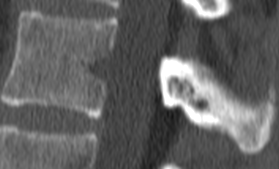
Lumbar spine CT, cropped around L2, sagittal slice.
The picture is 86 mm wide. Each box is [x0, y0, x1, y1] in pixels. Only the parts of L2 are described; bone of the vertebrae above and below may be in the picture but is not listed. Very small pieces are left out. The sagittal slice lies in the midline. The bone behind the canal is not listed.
Findings: Parts of L2 on this slice: the vertebral body. The body is about 30 mm high at the front, 27 mm centrally and 32 mm at the back. The bony canal measures about 16 mm from front to back in the midline.
Position of the vertebral body of L2: box [0, 12, 120, 119].